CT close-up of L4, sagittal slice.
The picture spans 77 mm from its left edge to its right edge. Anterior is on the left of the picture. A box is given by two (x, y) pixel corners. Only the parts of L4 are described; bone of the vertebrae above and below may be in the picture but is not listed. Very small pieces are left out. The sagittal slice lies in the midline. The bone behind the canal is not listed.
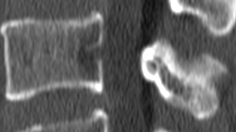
Parts of L4 on this slice: the vertebral body. Midline anteroposterior diameter of the bony canal: about 12 mm.
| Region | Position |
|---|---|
| vertebral body of L4 | box (0, 11)-(106, 103) |